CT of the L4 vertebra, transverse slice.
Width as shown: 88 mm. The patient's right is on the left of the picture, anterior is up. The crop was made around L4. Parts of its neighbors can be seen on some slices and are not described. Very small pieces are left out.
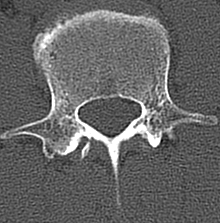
Of L4, the slice shows the vertebral body, both pedicles, both transverse processes, the right superior articular process, both laminae with the pars regions and the spinous process. On this slice the pedicles lie about 24 mm apart.